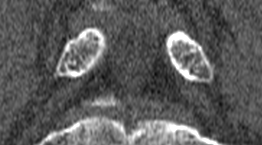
Lumbar spine CT, cropped around L4, coronal slice.
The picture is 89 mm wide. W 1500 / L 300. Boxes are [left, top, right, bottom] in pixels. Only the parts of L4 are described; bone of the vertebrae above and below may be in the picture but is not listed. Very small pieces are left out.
Of L4, the slice shows the vertebral body and both pedicles. Widths on this slice: right pedicle about 14 mm, left pedicle about 12 mm.
{"vertebral body of L4": "box [83, 92, 160, 109]", "right pedicle of L4": "box [54, 28, 109, 79]", "left pedicle of L4": "box [164, 30, 214, 83]"}